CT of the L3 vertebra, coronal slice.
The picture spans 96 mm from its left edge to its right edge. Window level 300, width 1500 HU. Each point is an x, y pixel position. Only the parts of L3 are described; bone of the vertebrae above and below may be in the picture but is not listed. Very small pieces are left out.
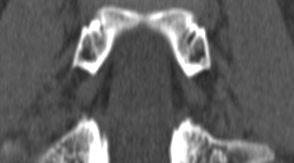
The vertebral body of L3 is at (117, 20).
Right pedicle of L3: (95, 43).
Left pedicle of L3: (191, 49).
- Parts of L3 on this slice: the vertebral body and both pedicles.
- Widths on this slice: right pedicle about 12 mm, left pedicle about 13 mm.
- On this slice the pedicles lie about 22 mm apart.